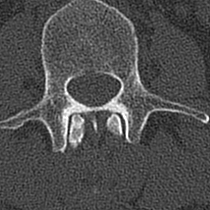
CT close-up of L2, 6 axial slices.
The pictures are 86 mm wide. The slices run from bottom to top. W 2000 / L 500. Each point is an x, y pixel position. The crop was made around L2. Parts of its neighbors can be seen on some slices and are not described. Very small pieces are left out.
Image 1, axial, parts of L2: right inferior articular process of L2 at (75, 133); left inferior articular process of L2 at (114, 123).
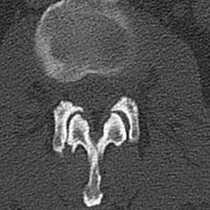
Image 2, axial, parts of L2: right lamina of L2 at (85, 140); left lamina of L2 at (110, 135); right inferior articular process of L2 at (72, 138); left inferior articular process of L2 at (117, 119); spinous process of L2 at (92, 195).
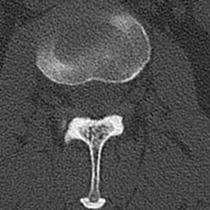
Image 3, axial, parts of L2: vertebral body of L2 at (122, 54); right lamina of L2 at (81, 128); left lamina of L2 at (112, 125); spinous process of L2 at (94, 201).
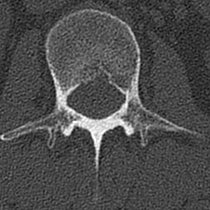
Image 4, axial, parts of L2: vertebral body of L2 at (85, 45); right pedicle of L2 at (62, 105); left pedicle of L2 at (132, 102); right transverse process of L2 at (33, 126); left transverse process of L2 at (157, 121); right lamina and pars region of L2 at (64, 122); left lamina and pars region of L2 at (131, 121); spinous process of L2 at (96, 142).
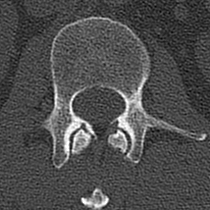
Image 5, axial, parts of L2: vertebral body of L2 at (91, 52); right pedicle of L2 at (62, 103); left pedicle of L2 at (133, 100); left transverse process of L2 at (153, 122); right superior articular process of L2 at (61, 151); left superior articular process of L2 at (128, 122); right lamina and pars region of L2 at (53, 119); left lamina and pars region of L2 at (145, 126).
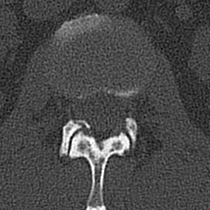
Image 6, axial, parts of L2: vertebral body of L2 at (68, 30); right superior articular process of L2 at (68, 130); left superior articular process of L2 at (130, 125).
Summary: On image 5 the right pedicle is about 8 mm wide and the left pedicle about 7 mm. The interpedicular distance on image 5 is about 21 mm. Midline anteroposterior diameter of the bony canal: about 14 mm. The body is about 38 mm wide and 28 mm deep at mid-height.